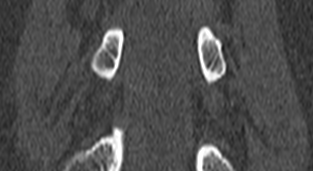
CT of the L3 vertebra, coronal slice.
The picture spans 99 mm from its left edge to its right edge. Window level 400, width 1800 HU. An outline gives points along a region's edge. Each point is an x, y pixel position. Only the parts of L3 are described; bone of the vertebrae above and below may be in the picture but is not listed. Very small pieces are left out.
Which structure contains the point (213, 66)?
The left pedicle of L3.
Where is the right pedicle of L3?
Outline 108,26 122,26 126,34 120,68 112,82 99,78 88,65.
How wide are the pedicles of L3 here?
Widths on this slice: right pedicle about 9 mm, left pedicle about 9 mm.